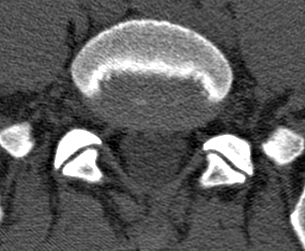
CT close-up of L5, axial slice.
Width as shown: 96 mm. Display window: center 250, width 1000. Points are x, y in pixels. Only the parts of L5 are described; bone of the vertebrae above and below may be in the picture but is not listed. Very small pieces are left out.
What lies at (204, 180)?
The left lamina of L5.
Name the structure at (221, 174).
The left inferior articular process of L5.
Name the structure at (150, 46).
The vertebral body of L5.
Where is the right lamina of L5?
(97, 173).
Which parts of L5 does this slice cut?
The vertebral body, both laminae and both inferior articular processes.